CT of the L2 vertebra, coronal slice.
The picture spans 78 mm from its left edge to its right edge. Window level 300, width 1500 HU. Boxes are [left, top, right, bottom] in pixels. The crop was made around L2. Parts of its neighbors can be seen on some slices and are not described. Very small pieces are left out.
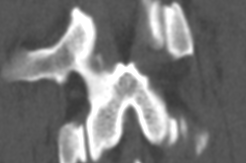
The right transverse process of L2 is at box [2, 47, 53, 82].
Position of the right superior articular process of L2: box [61, 7, 97, 52].
Left superior articular process of L2: box [163, 3, 194, 55].
Right lamina and pars region of L2: box [45, 39, 131, 150].
Position of the left lamina and pars region of L2: box [130, 61, 167, 143].
Position of the right inferior articular process of L2: box [84, 121, 104, 161].
Left inferior articular process of L2: box [165, 112, 181, 144].
- Of L2, the slice shows the right transverse process, both superior articular processes, both laminae with the pars regions and both inferior articular processes.